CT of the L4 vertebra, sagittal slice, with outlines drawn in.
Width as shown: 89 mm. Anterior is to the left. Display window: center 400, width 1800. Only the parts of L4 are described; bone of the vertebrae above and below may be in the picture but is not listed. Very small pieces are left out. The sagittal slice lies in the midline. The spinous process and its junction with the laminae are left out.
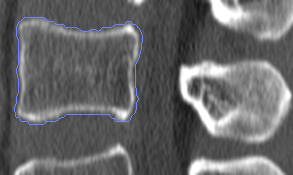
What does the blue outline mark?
The vertebral body of L4.